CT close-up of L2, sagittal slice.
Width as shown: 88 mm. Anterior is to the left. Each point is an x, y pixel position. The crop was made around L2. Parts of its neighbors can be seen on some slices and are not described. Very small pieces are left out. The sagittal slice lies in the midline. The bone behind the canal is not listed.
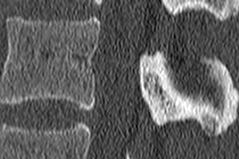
The vertebral body of L2 is at (46, 59).
The slice cuts L2 through the vertebral body. The body is about 33 mm high at the front, 30 mm centrally and 35 mm at the back. The bony canal measures about 16 mm from front to back in the midline.